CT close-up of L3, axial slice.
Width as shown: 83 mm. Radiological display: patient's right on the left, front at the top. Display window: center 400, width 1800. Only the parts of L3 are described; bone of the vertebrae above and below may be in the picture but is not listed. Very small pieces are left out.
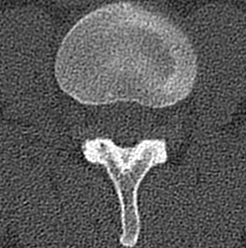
The slice cuts L3 through the vertebral body, both laminae and the spinous process.